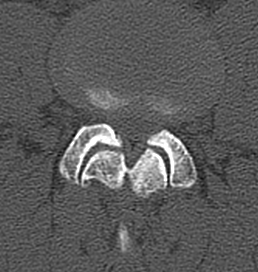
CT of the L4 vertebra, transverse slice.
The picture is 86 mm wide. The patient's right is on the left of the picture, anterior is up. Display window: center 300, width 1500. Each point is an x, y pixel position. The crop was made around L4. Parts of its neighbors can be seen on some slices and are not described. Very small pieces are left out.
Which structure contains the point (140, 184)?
The left lamina of L4.
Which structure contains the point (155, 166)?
The left inferior articular process of L4.
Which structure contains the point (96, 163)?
The right inferior articular process of L4.
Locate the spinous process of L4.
(124, 241).
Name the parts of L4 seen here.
Both laminae, both inferior articular processes and the spinous process.